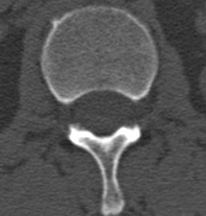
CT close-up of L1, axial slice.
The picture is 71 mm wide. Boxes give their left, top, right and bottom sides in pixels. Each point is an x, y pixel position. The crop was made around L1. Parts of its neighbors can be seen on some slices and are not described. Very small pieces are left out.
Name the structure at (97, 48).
The vertebral body of L1.
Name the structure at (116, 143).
The left lamina of L1.
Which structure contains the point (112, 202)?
The spinous process of L1.
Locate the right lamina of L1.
Box left=67, top=125, right=107, bottom=158.
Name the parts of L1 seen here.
The vertebral body, both laminae and the spinous process.